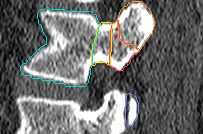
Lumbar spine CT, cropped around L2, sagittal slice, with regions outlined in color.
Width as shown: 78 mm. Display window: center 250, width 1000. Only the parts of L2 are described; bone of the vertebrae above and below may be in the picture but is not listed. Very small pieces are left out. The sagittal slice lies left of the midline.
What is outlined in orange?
The left superior articular process of L2.
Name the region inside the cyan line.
The vertebral body of L2.
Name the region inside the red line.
The left lamina and pars region of L2.
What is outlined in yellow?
The left pedicle of L2.
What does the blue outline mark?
The left inferior articular process of L2.